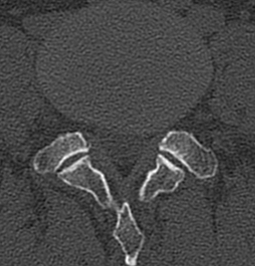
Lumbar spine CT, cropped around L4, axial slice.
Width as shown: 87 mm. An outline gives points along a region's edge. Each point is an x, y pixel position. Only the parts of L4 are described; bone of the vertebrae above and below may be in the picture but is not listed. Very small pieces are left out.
The slice cuts L4 through both laminae, both inferior articular processes and the spinous process.
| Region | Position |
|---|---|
| right lamina of L4 | outline (89, 161) (97, 169) (106, 173) (106, 179) (114, 198) (121, 202) (128, 202) (128, 209) (101, 208) (103, 206) (89, 194) (73, 187) |
| left lamina of L4 | outline (157, 166) (176, 192) (162, 193) (154, 200) (141, 202) (136, 200) (138, 192) (136, 190) (144, 181) (144, 175) (147, 175) |
| right inferior articular process of L4 | outline (83, 155) (89, 155) (91, 161) (75, 185) (67, 187) (58, 179) (57, 171) |
| left inferior articular process of L4 | outline (160, 152) (187, 173) (187, 181) (178, 187) (178, 192) (155, 166) (158, 166) (157, 156) |
| spinous process of L4 | outline (115, 209) (133, 209) (134, 218) (146, 238) (143, 251) (136, 259) (136, 265) (125, 264) (124, 255) (112, 236) (117, 222) |